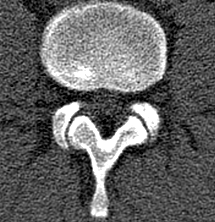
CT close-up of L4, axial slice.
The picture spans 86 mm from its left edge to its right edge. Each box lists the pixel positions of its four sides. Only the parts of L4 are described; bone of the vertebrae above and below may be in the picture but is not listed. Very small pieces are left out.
{"vertebral body of L4": "box left=40, top=1, right=169, bottom=93", "right lamina of L4": "box left=72, top=116, right=106, bottom=159", "left lamina of L4": "box left=104, top=116, right=148, bottom=158", "right inferior articular process of L4": "box left=65, top=115, right=83, bottom=148", "left inferior articular process of L4": "box left=132, top=116, right=149, bottom=138", "spinous process of L4": "box left=90, top=156, right=119, bottom=218"}
Of L4, the slice shows the vertebral body, both laminae, both inferior articular processes and the spinous process.